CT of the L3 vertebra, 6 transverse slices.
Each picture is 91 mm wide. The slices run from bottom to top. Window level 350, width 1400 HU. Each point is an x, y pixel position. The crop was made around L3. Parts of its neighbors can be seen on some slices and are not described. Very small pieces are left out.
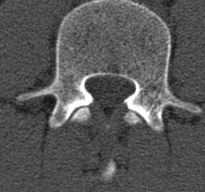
Image 1, axial, parts of L3: right inferior articular process of L3 at (82, 115); left inferior articular process of L3 at (131, 118); spinous process of L3 at (111, 169).
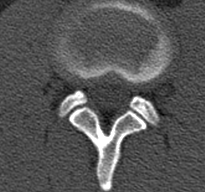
Image 2, axial, parts of L3: right lamina of L3 at (91, 127); left lamina of L3 at (121, 128); right inferior articular process of L3 at (75, 118); left inferior articular process of L3 at (138, 123); spinous process of L3 at (108, 158).
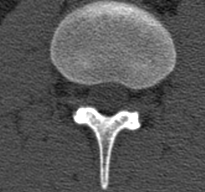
Image 3, axial, parts of L3: vertebral body of L3 at (106, 41); right lamina of L3 at (84, 115); left lamina of L3 at (124, 119); spinous process of L3 at (105, 144).
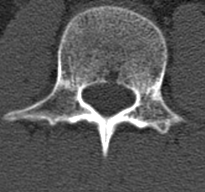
Image 4, axial, parts of L3: vertebral body of L3 at (107, 44); right pedicle of L3 at (61, 90); left pedicle of L3 at (152, 95); right transverse process of L3 at (33, 112); left transverse process of L3 at (175, 118); right lamina and pars region of L3 at (71, 111); left lamina and pars region of L3 at (142, 116); spinous process of L3 at (105, 138).
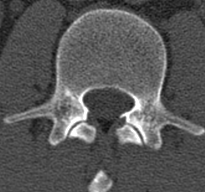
Image 5, axial, parts of L3: vertebral body of L3 at (116, 49); right pedicle of L3 at (59, 94); left pedicle of L3 at (151, 99); right transverse process of L3 at (42, 110); left transverse process of L3 at (169, 118); right superior articular process of L3 at (78, 113); left superior articular process of L3 at (150, 133); right lamina and pars region of L3 at (57, 109); left lamina and pars region of L3 at (155, 114).
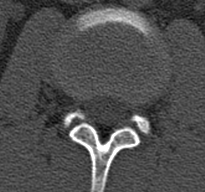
Image 6, axial, parts of L3: vertebral body of L3 at (111, 15); right superior articular process of L3 at (70, 117); left superior articular process of L3 at (143, 124).
Summary: Widths on image 5: right pedicle about 14 mm, left pedicle about 12 mm. The interpedicular distance on image 5 is about 28 mm. The bony canal measures about 14 mm from front to back in the midline. The vertebral body measures about 48 mm across at its waist and 34 mm from front to back.